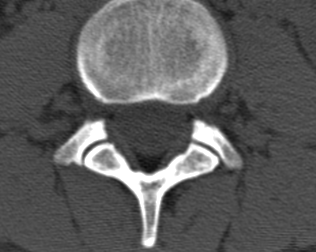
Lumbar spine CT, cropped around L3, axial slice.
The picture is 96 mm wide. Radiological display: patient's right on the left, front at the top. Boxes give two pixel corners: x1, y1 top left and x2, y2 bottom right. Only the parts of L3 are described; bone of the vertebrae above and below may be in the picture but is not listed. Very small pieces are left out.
Of L3, the slice shows both laminae, both inferior articular processes and the spinous process.
Position of the right lamina of L3: box x1=99 y1=149 x2=152 y2=190.
Position of the left lamina of L3: box x1=151 y1=151 x2=201 y2=191.
Position of the right inferior articular process of L3: box x1=81 y1=141 x2=116 y2=174.
Position of the left inferior articular process of L3: box x1=186 y1=143 x2=219 y2=176.
Spinous process of L3: box x1=131 y1=189 x2=167 y2=249.